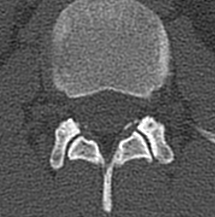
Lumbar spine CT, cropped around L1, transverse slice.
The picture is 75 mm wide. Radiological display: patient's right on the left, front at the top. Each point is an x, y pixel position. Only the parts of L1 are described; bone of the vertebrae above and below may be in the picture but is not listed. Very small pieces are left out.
Parts of L1 on this slice: both laminae, both inferior articular processes and the spinous process.
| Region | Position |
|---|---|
| right lamina of L1 | (91, 153) |
| left lamina of L1 | (123, 153) |
| right inferior articular process of L1 | (74, 150) |
| left inferior articular process of L1 | (139, 145) |
| spinous process of L1 | (107, 197) |